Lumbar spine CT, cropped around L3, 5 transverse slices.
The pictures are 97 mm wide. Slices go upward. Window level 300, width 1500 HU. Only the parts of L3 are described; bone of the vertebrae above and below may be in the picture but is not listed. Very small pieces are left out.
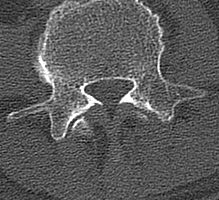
Image 1, axial, parts of L3: both inferior articular processes.
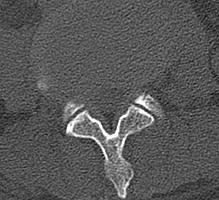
Image 2, axial, parts of L3: both laminae, both inferior articular processes and the spinous process.
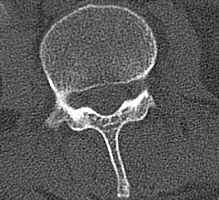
Image 3, axial, parts of L3: the vertebral body, both pedicles, both laminae with the pars regions and the spinous process.
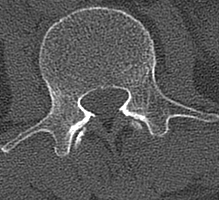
Image 4, axial, parts of L3: the vertebral body, both pedicles, both transverse processes, both superior articular processes and both laminae with the pars regions.
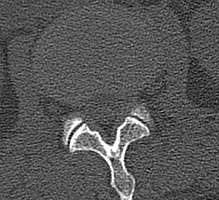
Image 5, axial, parts of L3: both superior articular processes.
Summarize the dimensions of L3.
Widths on image 4: right pedicle about 14 mm, left pedicle about 14 mm. The interpedicular distance on image 4 is about 20 mm. The vertebral body measures about 50 mm across at its waist and 37 mm from front to back.